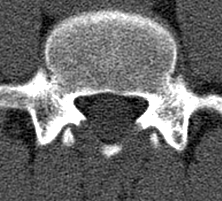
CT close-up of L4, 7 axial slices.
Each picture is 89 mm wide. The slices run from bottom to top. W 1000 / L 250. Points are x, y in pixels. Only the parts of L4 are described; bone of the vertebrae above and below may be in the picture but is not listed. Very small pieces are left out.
Image 1, axial, parts of L4: right inferior articular process of L4 at (68, 140); left inferior articular process of L4 at (153, 139).
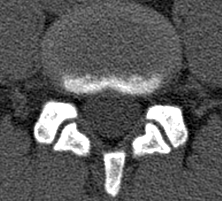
Image 2, axial, parts of L4: right lamina of L4 at (84, 148); left lamina of L4 at (137, 147); right inferior articular process of L4 at (69, 140); left inferior articular process of L4 at (154, 144); spinous process of L4 at (113, 169).
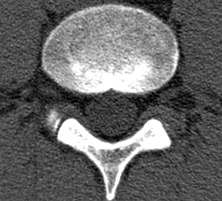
Image 3, axial, parts of L4: vertebral body of L4 at (121, 48); right lamina of L4 at (72, 132); left lamina of L4 at (152, 136); spinous process of L4 at (112, 169).
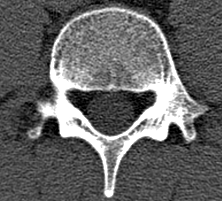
Image 4, axial, parts of L4: vertebral body of L4 at (114, 49); right pedicle of L4 at (60, 102); left pedicle of L4 at (172, 95); left transverse process of L4 at (198, 110); right lamina and pars region of L4 at (71, 124); left lamina and pars region of L4 at (155, 125); spinous process of L4 at (111, 164).
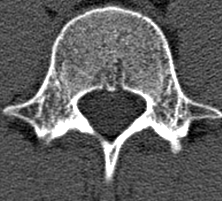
Image 5, axial, parts of L4: vertebral body of L4 at (118, 49); right pedicle of L4 at (53, 95); left pedicle of L4 at (168, 96); right transverse process of L4 at (25, 110); left transverse process of L4 at (195, 110); right superior articular process of L4 at (48, 138); left superior articular process of L4 at (174, 141); right lamina and pars region of L4 at (58, 122); left lamina and pars region of L4 at (166, 123); spinous process of L4 at (110, 160).
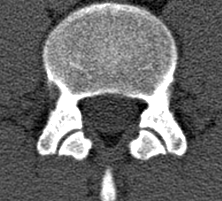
Image 6, axial, parts of L4: vertebral body of L4 at (106, 47); right pedicle of L4 at (66, 101); left pedicle of L4 at (159, 100); right superior articular process of L4 at (61, 124); left superior articular process of L4 at (174, 139); right lamina and pars region of L4 at (51, 114); left lamina and pars region of L4 at (168, 113).
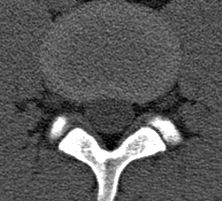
Image 7, axial, parts of L4: right superior articular process of L4 at (59, 126); left superior articular process of L4 at (167, 128).
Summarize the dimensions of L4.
Summary: Widths on image 6: right pedicle about 8 mm, left pedicle about 10 mm. The interpedicular distance on image 6 is about 27 mm. The bony canal measures about 17 mm from front to back in the midline. The vertebral body measures about 53 mm across at its waist and 34 mm from front to back.